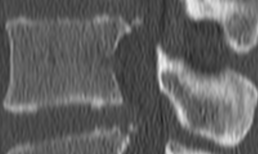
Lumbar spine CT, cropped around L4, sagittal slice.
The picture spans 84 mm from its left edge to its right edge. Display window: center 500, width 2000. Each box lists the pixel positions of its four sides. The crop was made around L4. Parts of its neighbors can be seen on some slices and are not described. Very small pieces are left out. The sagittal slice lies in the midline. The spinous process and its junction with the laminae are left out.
Of L4, the slice shows the vertebral body. The bony canal measures about 12 mm from front to back in the midline.
Position of the vertebral body of L4: box left=1, top=14, right=145, bottom=116.